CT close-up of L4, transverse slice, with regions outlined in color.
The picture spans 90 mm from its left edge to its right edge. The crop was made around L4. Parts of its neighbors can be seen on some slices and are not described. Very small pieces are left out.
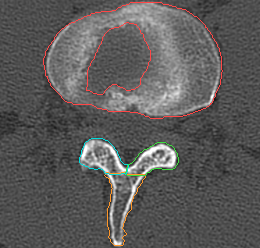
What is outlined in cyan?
The right lamina of L4.
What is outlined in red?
The vertebral body of L4.
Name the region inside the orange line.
The spinous process of L4.
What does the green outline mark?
The left lamina of L4.